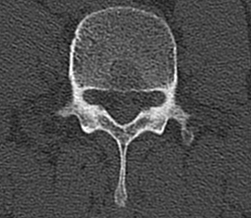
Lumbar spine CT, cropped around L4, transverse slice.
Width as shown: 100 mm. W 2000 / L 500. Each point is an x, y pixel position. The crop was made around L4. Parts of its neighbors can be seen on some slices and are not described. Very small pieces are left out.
Position of the vertebral body of L4: (126, 49).
Right pedicle of L4: (77, 96).
The left pedicle of L4 is at (170, 100).
The right lamina and pars region of L4 is at (91, 118).
Left lamina and pars region of L4: (154, 121).
The spinous process of L4 is at (120, 197).
Parts of L4 on this slice: the vertebral body, both pedicles, both laminae with the pars regions and the spinous process. Widths on this slice: right pedicle about 6 mm, left pedicle about 6 mm. The interpedicular distance on this slice is about 31 mm.